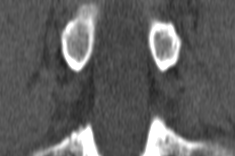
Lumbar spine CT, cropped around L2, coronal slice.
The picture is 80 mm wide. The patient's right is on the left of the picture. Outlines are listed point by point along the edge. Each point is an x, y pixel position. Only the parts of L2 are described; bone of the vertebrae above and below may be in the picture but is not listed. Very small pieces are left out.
The slice cuts L2 through the vertebral body and both pedicles. Widths on this slice: right pedicle about 12 mm, left pedicle about 11 mm. On this slice the pedicles lie about 19 mm apart.
Position of the vertebral body of L2: outline 91,3 101,7 95,35 89,29 73,29 66,25 81,4.
Position of the right pedicle of L2: outline 67,23 74,29 90,29 95,35 92,56 81,72 72,72 62,56 60,35.
The left pedicle of L2 is at outline 155,21 173,23 182,42 178,62 166,73 155,67 149,51 148,31.